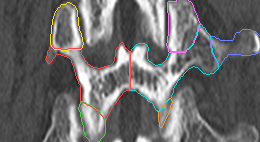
Lumbar spine CT, cropped around L3, coronal slice, with outlines drawn in.
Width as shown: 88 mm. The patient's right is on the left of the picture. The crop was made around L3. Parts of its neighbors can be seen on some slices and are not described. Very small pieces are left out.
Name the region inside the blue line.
The left transverse process of L3.
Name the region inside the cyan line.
The left lamina and pars region of L3.
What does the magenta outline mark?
The left superior articular process of L3.
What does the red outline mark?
The right lamina and pars region of L3.
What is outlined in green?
The right inferior articular process of L3.
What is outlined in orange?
The left inferior articular process of L3.
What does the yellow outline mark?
The right superior articular process of L3.